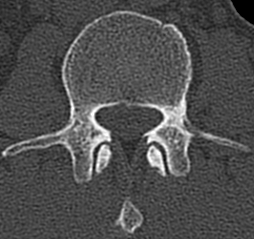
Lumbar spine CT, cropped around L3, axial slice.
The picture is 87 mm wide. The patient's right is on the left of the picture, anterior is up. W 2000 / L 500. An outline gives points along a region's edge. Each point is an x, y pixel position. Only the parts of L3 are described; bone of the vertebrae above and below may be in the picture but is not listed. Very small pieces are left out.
Of L3, the slice shows the vertebral body, both pedicles, both transverse processes, both superior articular processes and both laminae with the pars regions. On this slice the right pedicle is about 9 mm wide and the left pedicle about 9 mm. On this slice the pedicles lie about 21 mm apart.
Vertebral body of L3: outline 118,8 174,23 183,32 194,64 187,106 69,109 60,80 66,50 85,24.
Position of the right pedicle of L3: outline 70,106 100,108 96,116 98,125 67,127.
Left pedicle of L3: outline 180,104 187,105 188,124 185,126 159,125 162,116 157,108.
The right transverse process of L3 is at outline 61,129 58,145 46,149 29,150 13,157 3,158 1,156 2,150 10,144.
Left transverse process of L3: outline 200,131 214,133 241,142 248,146 249,150 237,151 217,145 201,138.
Position of the right superior articular process of L3: outline 99,126 109,130 109,141 96,149 92,179 86,183 77,183 72,176 72,153 77,142.
The left superior articular process of L3 is at outline 157,125 170,130 186,150 191,163 191,171 186,177 177,178 169,174 163,149 156,143 148,143 147,131.
The right lamina and pars region of L3 is at outline 99,124 101,125 77,143 72,156 59,145 63,127.
The left lamina and pars region of L3 is at outline 161,124 168,126 185,126 193,132 194,136 188,154 180,141.